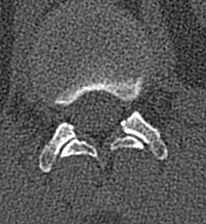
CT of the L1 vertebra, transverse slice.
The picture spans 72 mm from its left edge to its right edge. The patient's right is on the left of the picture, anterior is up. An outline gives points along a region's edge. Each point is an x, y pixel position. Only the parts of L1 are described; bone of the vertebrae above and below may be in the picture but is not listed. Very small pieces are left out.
- The slice cuts L1 through the vertebral body and both superior articular processes.
The vertebral body of L1 is at outline 101,69 112,70 116,74 119,72 128,75 130,72 137,76 142,75 141,91 131,100 119,99 105,92 90,92 67,106 55,102 57,94 68,87 77,76.
The right superior articular process of L1 is at outline 60,122 68,122 75,126 76,139 75,142 67,143 60,150 61,156 57,159 52,170 45,173 39,168 40,152.
The left superior articular process of L1 is at outline 134,112 140,113 161,131 169,148 169,156 166,160 155,160 148,147 140,139 123,131 121,121.